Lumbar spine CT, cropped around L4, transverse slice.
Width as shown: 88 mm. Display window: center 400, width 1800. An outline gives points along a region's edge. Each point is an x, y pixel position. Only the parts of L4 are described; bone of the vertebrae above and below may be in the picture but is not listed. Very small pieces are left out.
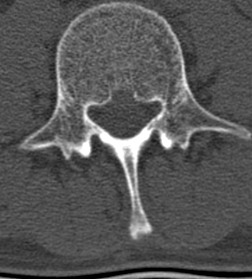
Of L4, the slice shows the vertebral body, both pedicles, both transverse processes, both laminae with the pars regions and the spinous process. On this slice the right pedicle is about 12 mm wide and the left pedicle about 13 mm.
{"vertebral body of L4": "outline 109,1 132,1 167,18 181,41 191,90 161,103 116,99 103,107 57,94 54,63 63,30 82,11", "right pedicle of L4": "outline 58,93 90,106 89,112 94,122 92,124 49,124 48,120 53,112", "left pedicle of L4": "outline 187,90 192,91 201,106 197,117 174,121 152,120 159,110 159,103", "right transverse process of L4": "outline 48,122 49,147 34,151 17,149 25,137", "left transverse process of L4": "outline 201,107 248,129 251,133 251,140 244,140 232,134 202,131 197,117", "right lamina and pars region of L4": "outline 94,122 116,136 128,137 129,163 120,165 109,149 96,139 92,142 90,158 74,155 66,161 56,148 49,147 49,124", "left lamina and pars region of L4": "outline 194,117 198,118 202,131 191,139 190,147 186,152 181,152 177,148 172,152 163,150 159,140 154,136 144,148 140,159 131,162 128,137 152,119 154,121 173,121", "spinous process of L4": "outline 130,161 139,162 140,192 153,228 140,240 132,240 128,233 130,206 121,165"}